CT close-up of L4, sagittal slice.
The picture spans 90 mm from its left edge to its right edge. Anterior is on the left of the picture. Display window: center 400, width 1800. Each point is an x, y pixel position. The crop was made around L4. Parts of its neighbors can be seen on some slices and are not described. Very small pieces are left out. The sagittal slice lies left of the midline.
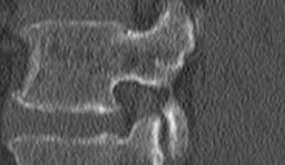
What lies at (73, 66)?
The vertebral body of L4.
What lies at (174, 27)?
The left superior articular process of L4.
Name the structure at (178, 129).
The left inferior articular process of L4.
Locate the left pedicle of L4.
(134, 64).
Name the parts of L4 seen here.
The vertebral body, the left pedicle, the left superior articular process, the left lamina and pars region and the left inferior articular process.